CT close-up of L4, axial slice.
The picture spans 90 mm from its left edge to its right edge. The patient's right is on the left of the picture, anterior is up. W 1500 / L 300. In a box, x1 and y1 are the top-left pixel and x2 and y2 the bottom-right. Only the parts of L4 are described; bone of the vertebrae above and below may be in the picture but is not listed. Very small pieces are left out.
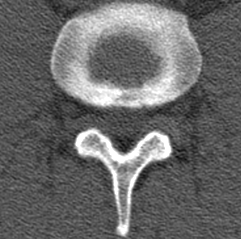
Parts of L4 on this slice: the vertebral body, both laminae and the spinous process.
The vertebral body of L4 is at box x1=48 y1=1 x2=203 y2=110.
The right lamina of L4 is at box x1=73 y1=127 x2=125 y2=169.
The left lamina of L4 is at box x1=125 y1=130 x2=173 y2=172.
Position of the spinous process of L4: box x1=107 y1=168 x2=140 y2=237.